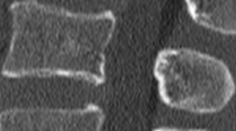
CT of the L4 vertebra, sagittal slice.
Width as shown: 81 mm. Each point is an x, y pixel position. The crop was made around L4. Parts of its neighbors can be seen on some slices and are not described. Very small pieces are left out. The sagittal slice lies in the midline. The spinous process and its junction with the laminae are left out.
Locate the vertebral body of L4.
(46, 41).
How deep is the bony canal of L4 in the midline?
The bony canal measures about 17 mm from front to back in the midline.